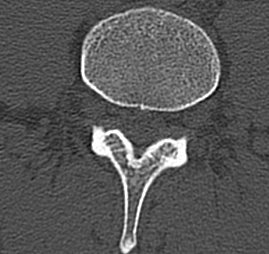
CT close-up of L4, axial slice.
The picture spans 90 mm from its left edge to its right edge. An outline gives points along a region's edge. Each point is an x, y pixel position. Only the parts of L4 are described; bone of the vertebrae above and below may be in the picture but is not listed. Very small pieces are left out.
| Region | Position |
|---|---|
| vertebral body of L4 | outline 137,6 175,11 211,35 224,63 218,93 176,114 141,114 107,104 82,83 84,34 96,21 |
| right lamina of L4 | outline 103,125 112,129 120,128 133,144 135,156 138,157 136,174 134,171 133,174 116,172 104,157 93,154 90,147 93,127 |
| left lamina of L4 | outline 164,136 189,140 185,165 160,174 136,174 144,148 |
| spinous process of L4 | outline 135,171 136,174 160,174 143,202 138,219 136,246 128,253 123,253 118,250 121,246 117,244 124,228 121,215 124,205 117,172 132,174 |
Of L4, the slice shows the vertebral body, both laminae and the spinous process.